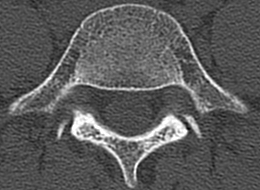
CT close-up of L5, transverse slice.
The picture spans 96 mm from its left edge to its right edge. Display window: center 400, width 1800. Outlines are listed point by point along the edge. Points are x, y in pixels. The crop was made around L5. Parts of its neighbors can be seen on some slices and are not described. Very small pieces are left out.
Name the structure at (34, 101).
The right transverse process of L5.
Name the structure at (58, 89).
The right pedicle of L5.
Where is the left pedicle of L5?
Outline 207,73 213,83 208,86 210,100 192,100 191,94 184,85.